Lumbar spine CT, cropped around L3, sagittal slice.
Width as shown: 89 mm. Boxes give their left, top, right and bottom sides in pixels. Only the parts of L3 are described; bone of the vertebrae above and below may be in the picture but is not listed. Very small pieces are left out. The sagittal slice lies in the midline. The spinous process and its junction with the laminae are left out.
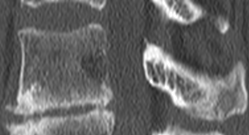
Findings: Of L3, the slice shows the vertebral body. The bony canal measures about 13 mm from front to back in the midline.
Vertebral body of L3: box left=6, top=21, right=114, bottom=118.